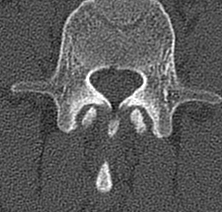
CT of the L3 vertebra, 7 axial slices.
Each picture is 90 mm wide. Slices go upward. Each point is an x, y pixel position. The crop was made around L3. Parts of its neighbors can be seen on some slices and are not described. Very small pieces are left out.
Image 1, axial, parts of L3: left inferior articular process of L3 at (137, 118); spinous process of L3 at (102, 188).
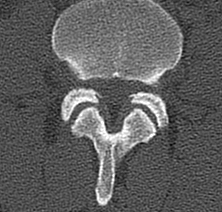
Image 2, axial, parts of L3: right lamina of L3 at (96, 131); left lamina of L3 at (127, 138); right inferior articular process of L3 at (82, 120); left inferior articular process of L3 at (145, 126); spinous process of L3 at (109, 158).
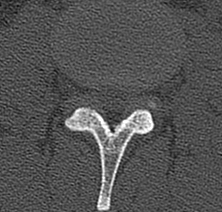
Image 3, axial, parts of L3: right lamina of L3 at (84, 119); left lamina of L3 at (140, 122); spinous process of L3 at (111, 155).
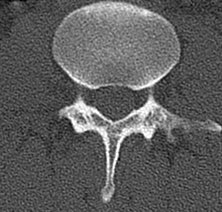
Image 4, axial, parts of L3: vertebral body of L3 at (105, 44); right pedicle of L3 at (79, 104); left pedicle of L3 at (151, 105); left transverse process of L3 at (180, 122); right lamina and pars region of L3 at (82, 121); left lamina and pars region of L3 at (136, 122); spinous process of L3 at (112, 147).
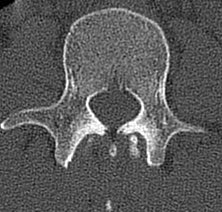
Image 5, axial, parts of L3: vertebral body of L3 at (114, 49); right pedicle of L3 at (64, 104); left pedicle of L3 at (160, 110); right transverse process of L3 at (42, 116); left transverse process of L3 at (179, 126); right superior articular process of L3 at (66, 145); left superior articular process of L3 at (155, 154); right lamina and pars region of L3 at (62, 121); left lamina and pars region of L3 at (164, 127); spinous process of L3 at (112, 151).
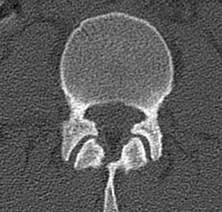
Image 6, axial, parts of L3: vertebral body of L3 at (115, 58); right pedicle of L3 at (73, 108); left pedicle of L3 at (149, 113); right superior articular process of L3 at (74, 132); left superior articular process of L3 at (150, 130); right lamina and pars region of L3 at (72, 116).
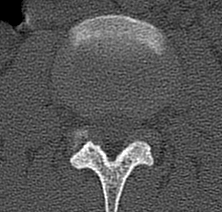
Image 7, axial, parts of L3: vertebral body of L3 at (116, 33); right superior articular process of L3 at (79, 134).
On image 5 the right pedicle is about 13 mm wide. Midline anteroposterior diameter of the bony canal: about 12 mm. The body is about 44 mm wide and 33 mm deep at mid-height.